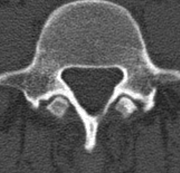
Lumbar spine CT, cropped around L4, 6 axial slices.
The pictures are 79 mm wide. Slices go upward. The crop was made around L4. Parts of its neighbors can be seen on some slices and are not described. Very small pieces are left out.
Image 1, axial, parts of L4: both inferior articular processes.
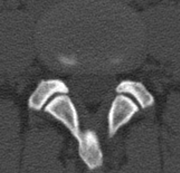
Image 2, axial, parts of L4: both laminae, both inferior articular processes and the spinous process.
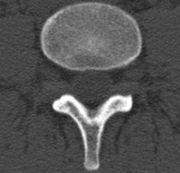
Image 3, axial, parts of L4: the vertebral body, both laminae and the spinous process.
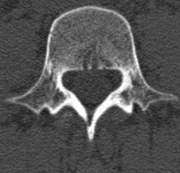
Image 4, axial, parts of L4: the vertebral body, both pedicles, both transverse processes, both laminae with the pars regions and the spinous process.
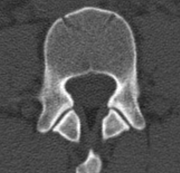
Image 5, axial, parts of L4: the vertebral body, both pedicles, the right transverse process, both superior articular processes and both laminae with the pars regions.
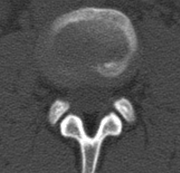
Image 6, axial, parts of L4: the vertebral body and both superior articular processes.
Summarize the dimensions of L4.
- On image 5 the right pedicle is about 10 mm wide and the left pedicle about 10 mm.
- The interpedicular distance on image 5 is about 22 mm.
- The bony canal measures about 16 mm from front to back in the midline.